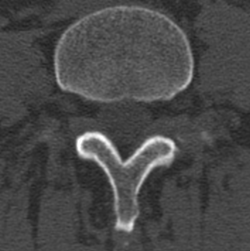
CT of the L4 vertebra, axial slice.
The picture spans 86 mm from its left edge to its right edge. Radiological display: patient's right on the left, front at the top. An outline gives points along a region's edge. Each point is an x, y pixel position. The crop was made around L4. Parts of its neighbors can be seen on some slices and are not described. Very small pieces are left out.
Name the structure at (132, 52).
The vertebral body of L4.
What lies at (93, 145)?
The right lamina of L4.
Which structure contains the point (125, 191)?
The spinous process of L4.
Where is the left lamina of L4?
Outline 153,134 164,134 175,141 178,147 175,160 169,167 156,168 147,178 126,178 124,158.